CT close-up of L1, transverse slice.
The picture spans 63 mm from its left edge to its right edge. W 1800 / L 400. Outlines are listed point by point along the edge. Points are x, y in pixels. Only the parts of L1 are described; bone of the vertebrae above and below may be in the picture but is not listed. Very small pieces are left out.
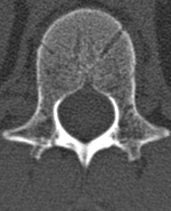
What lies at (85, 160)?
The spinous process of L1.
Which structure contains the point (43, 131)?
The right lamina and pars region of L1.
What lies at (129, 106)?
The left pedicle of L1.
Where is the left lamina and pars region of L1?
Outline 122,113 139,113 150,123 141,156 136,158 114,146 94,156 84,155 84,144 105,131 114,115.
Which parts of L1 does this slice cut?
The vertebral body, both pedicles, both transverse processes, both laminae with the pars regions and the spinous process.
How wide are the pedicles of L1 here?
On this slice the right pedicle is about 8 mm wide and the left pedicle about 9 mm.